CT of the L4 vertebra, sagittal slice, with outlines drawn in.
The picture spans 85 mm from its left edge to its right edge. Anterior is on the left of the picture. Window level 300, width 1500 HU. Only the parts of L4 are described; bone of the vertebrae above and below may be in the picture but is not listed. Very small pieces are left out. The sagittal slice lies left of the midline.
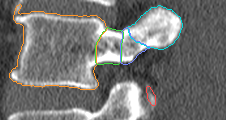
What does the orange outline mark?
The vertebral body of L4.
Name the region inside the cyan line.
The left superior articular process of L4.
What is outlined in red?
The left inferior articular process of L4.
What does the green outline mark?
The left pedicle of L4.
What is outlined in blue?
The left lamina and pars region of L4.